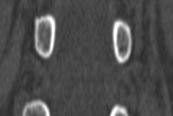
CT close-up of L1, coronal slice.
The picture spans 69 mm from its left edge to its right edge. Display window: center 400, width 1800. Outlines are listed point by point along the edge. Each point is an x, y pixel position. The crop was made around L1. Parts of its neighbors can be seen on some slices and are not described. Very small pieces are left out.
Findings: Of L1, the slice shows both pedicles. On this slice the right pedicle is about 9 mm wide and the left pedicle about 8 mm.
Right pedicle of L1: outline (44, 14) (52, 14) (57, 22) (55, 49) (49, 60) (34, 49) (34, 20).
Left pedicle of L1: outline (119, 19) (129, 24) (133, 37) (131, 56) (123, 64) (115, 60) (112, 43) (112, 26).